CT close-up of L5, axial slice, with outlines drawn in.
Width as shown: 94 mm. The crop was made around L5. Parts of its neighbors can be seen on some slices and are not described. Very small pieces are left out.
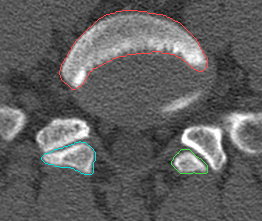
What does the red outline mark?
The vertebral body of L5.
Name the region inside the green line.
The left inferior articular process of L5.
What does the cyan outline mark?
The right inferior articular process of L5.